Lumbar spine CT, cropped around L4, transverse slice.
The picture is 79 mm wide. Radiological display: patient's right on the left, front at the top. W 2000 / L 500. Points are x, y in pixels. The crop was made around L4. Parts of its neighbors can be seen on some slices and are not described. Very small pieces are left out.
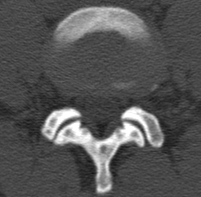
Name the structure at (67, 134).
The right inferior articular process of L4.
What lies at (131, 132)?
The left inferior articular process of L4.
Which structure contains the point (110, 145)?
The left lamina of L4.
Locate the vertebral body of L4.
(88, 20).